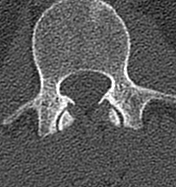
CT of the L1 vertebra, 5 axial slices.
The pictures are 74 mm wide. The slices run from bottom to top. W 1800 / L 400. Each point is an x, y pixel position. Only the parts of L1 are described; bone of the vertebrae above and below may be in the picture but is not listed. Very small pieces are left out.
Image 1, axial, parts of L1: right inferior articular process of L1 at (66, 119); left inferior articular process of L1 at (113, 116).
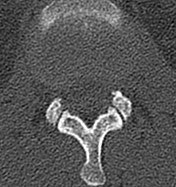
Image 2, axial, parts of L1: right lamina of L1 at (75, 126); left lamina of L1 at (103, 124); right inferior articular process of L1 at (62, 117); left inferior articular process of L1 at (118, 119); spinous process of L1 at (92, 173).
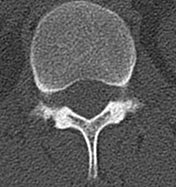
Image 3, axial, parts of L1: vertebral body of L1 at (79, 40); left pedicle of L1 at (123, 97); right lamina of L1 at (63, 117); left lamina and pars region of L1 at (114, 113); spinous process of L1 at (91, 139).
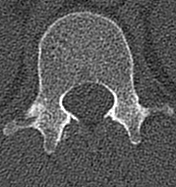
Image 4, axial, parts of L1: vertebral body of L1 at (80, 47); right pedicle of L1 at (39, 101); left pedicle of L1 at (130, 97); right transverse process of L1 at (9, 128); left transverse process of L1 at (169, 110); right superior articular process of L1 at (51, 138); left superior articular process of L1 at (132, 129); right lamina and pars region of L1 at (43, 116); left lamina and pars region of L1 at (138, 112).
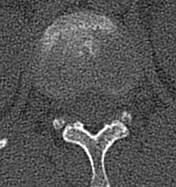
Image 5, axial, parts of L1: vertebral body of L1 at (67, 50); right superior articular process of L1 at (57, 123); left superior articular process of L1 at (125, 116).
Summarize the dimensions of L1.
Width of the left pedicle on image 4: about 10 mm. The bony canal measures about 15 mm from front to back in the midline. The body is about 41 mm wide and 30 mm deep at mid-height.